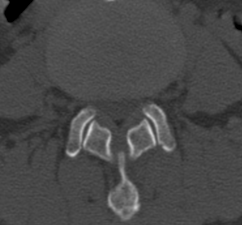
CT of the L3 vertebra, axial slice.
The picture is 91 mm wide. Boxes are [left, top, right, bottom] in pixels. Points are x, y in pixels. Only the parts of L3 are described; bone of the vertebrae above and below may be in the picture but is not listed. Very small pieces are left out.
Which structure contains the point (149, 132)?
The left inferior articular process of L3.
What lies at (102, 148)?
The right lamina of L3.
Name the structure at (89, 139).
The right inferior articular process of L3.
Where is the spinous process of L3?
Box [107, 160, 141, 221].